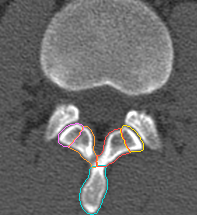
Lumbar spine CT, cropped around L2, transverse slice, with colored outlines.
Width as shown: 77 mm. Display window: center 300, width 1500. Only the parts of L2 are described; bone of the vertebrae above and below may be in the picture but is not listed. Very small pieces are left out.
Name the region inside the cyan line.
The spinous process of L2.
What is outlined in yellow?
The left inferior articular process of L2.
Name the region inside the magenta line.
The right inferior articular process of L2.
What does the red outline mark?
The left lamina of L2.
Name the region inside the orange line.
The right lamina of L2.